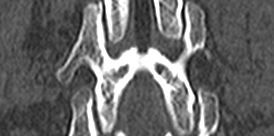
Lumbar spine CT, cropped around L4, coronal slice.
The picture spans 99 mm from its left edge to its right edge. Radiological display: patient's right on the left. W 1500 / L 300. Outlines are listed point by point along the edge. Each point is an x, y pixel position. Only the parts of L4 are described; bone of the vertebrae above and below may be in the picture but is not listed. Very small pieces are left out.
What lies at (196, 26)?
The left superior articular process of L4.
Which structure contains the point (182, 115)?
The left inferior articular process of L4.
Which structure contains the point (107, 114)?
The right inferior articular process of L4.
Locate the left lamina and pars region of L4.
Outline 206,38 206,48 203,51 196,51 186,63 192,91 185,93 166,109 158,86 147,73 143,72 144,51 150,46 158,46 167,57 176,61 182,53 183,41 195,47 201,45.